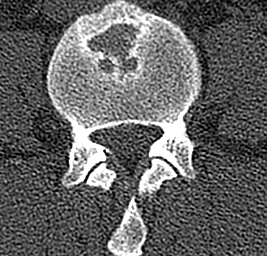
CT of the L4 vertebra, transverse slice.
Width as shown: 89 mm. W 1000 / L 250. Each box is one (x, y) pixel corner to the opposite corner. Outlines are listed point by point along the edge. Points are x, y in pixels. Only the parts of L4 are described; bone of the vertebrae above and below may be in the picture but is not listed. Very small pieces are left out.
- The slice cuts L4 through the vertebral body, both pedicles, both superior articular processes and both laminae with the pars regions.
Vertebral body of L4: box (46, 2) to (202, 132).
The right pedicle of L4 is at box (71, 128) to (93, 141).
The left pedicle of L4 is at box (161, 122) to (188, 136).
Position of the right superior articular process of L4: box (60, 141) to (110, 188).
The left superior articular process of L4 is at box (149, 136) to (198, 180).
The right lamina and pars region of L4 is at outline 75,140 91,140 85,144 81,144 79,146 78,146 71,155 71,157 68,161 68,155 67,154 67,150 68,148 69,148 71,146 72,142.
Left lamina and pars region of L4: outline 171,136 189,136 195,141 197,147 192,159 185,148.